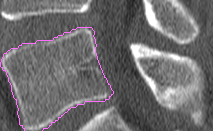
CT close-up of L5, sagittal slice, with regions outlined in color.
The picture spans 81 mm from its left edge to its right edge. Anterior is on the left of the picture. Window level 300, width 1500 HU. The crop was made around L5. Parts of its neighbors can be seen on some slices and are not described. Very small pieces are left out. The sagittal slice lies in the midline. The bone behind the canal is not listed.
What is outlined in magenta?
The vertebral body of L5.